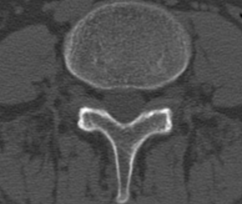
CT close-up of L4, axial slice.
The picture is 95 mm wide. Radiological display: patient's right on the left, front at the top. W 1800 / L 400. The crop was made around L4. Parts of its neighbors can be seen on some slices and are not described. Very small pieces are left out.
Findings: The slice cuts L4 through the vertebral body, both laminae and the spinous process.